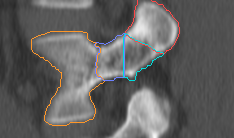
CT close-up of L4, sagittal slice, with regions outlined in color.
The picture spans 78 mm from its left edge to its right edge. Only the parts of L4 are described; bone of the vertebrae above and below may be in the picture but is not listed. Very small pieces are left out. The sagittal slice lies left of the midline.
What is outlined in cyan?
The left lamina and pars region of L4.
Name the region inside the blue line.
The left pedicle of L4.
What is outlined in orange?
The vertebral body of L4.
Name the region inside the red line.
The left superior articular process of L4.